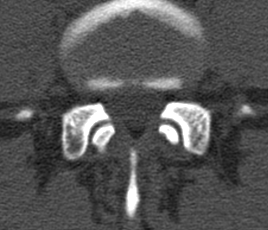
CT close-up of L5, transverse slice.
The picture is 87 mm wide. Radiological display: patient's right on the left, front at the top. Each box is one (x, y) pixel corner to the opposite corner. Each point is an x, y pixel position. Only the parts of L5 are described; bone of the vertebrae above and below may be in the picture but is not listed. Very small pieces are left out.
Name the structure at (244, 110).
The left transverse process of L5.
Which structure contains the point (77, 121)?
The right superior articular process of L5.
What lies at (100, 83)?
The vertebral body of L5.
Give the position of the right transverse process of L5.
Box (10, 107) to (35, 125).
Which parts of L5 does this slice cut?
The vertebral body, both transverse processes, both superior articular processes and the spinous process.